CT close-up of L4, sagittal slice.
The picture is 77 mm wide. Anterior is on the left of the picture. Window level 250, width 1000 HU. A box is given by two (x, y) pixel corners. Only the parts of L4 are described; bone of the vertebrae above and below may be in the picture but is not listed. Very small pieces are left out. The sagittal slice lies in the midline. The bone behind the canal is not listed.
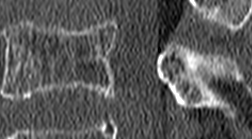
{"vertebral body of L4": "box (0, 15)-(119, 101)"}
The slice cuts L4 through the vertebral body.